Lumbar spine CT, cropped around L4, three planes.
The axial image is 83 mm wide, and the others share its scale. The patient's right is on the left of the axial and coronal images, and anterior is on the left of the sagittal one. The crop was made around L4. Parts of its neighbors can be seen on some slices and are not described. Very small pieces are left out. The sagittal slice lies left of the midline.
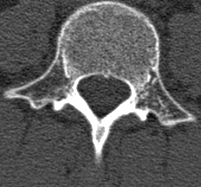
Image 1, axial, parts of L4: the vertebral body, both pedicles, both transverse processes, both laminae with the pars regions and the spinous process.
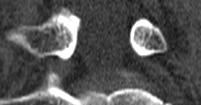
Image 2, coronal, parts of L4: both pedicles, the right transverse process, the right superior articular process and the right lamina and pars region.
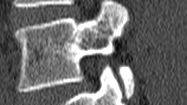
Image 3, sagittal, parts of L4: the vertebral body, the left pedicle, the left superior articular process, the left lamina and pars region and the left inferior articular process.
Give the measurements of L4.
Widths on image 1: right pedicle about 13 mm, left pedicle about 13 mm. The interpedicular distance on image 1 is about 24 mm. Midline anteroposterior diameter of the bony canal: about 14 mm.